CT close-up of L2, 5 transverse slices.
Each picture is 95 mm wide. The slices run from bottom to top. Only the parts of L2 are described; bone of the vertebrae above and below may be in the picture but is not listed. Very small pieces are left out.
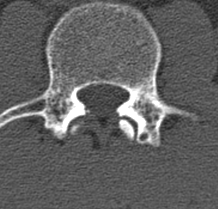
Image 1, axial, parts of L2: the left inferior articular process.
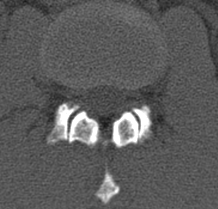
Image 2, axial, parts of L2: both laminae, both inferior articular processes and the spinous process.
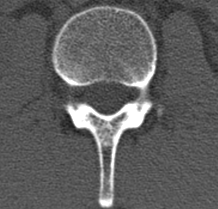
Image 3, axial, parts of L2: the vertebral body, the left pedicle, the right lamina, the left lamina and pars region and the spinous process.
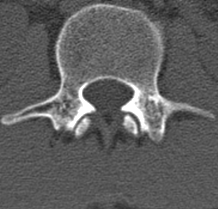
Image 4, axial, parts of L2: the vertebral body, both pedicles, both transverse processes, both superior articular processes and both laminae with the pars regions.
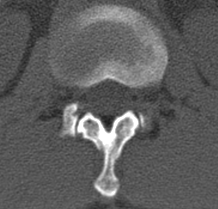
Image 5, axial, parts of L2: the vertebral body and both superior articular processes.
Summary: Width of the left pedicle on image 4: about 11 mm. The bony canal measures about 14 mm from front to back in the midline. The vertebral body measures about 44 mm across at its waist and 32 mm from front to back.